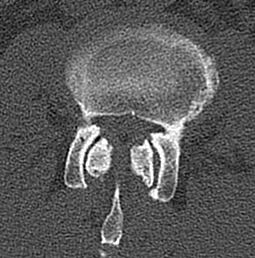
Lumbar spine CT, cropped around L4, axial slice.
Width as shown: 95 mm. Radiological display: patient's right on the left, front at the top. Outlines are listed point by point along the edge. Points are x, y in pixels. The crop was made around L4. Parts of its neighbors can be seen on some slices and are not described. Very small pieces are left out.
The slice cuts L4 through the vertebral body, both pedicles, both superior articular processes and the left lamina and pars region.
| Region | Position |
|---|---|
| vertebral body of L4 | outline 146,24 189,36 214,58 219,84 195,120 158,126 129,115 92,114 80,109 65,85 66,61 88,40 117,26 |
| right pedicle of L4 | outline 80,109 101,115 94,119 93,125 78,129 |
| left pedicle of L4 | outline 161,124 186,124 186,134 182,139 161,133 163,131 159,125 |
| right superior articular process of L4 | outline 94,124 102,132 87,151 84,161 87,186 84,189 68,188 63,182 63,173 69,144 80,128 |
| left superior articular process of L4 | outline 152,132 169,137 179,150 179,184 173,199 167,203 156,200 152,191 159,166 157,153 149,141 |
| left lamina and pars region of L4 | outline 161,133 183,139 181,157 177,147 168,137 |